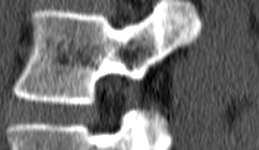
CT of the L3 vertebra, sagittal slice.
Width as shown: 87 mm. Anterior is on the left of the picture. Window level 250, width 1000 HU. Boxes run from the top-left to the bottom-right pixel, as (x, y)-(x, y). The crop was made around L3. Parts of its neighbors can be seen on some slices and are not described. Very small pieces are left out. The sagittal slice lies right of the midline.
The slice cuts L3 through the vertebral body, the right pedicle, the right superior articular process and the right lamina and pars region.
Position of the vertebral body of L3: box (12, 10)-(111, 107).
Position of the right pedicle of L3: box (104, 25)-(134, 77).
The right superior articular process of L3 is at box (135, 0)-(203, 54).
The right lamina and pars region of L3 is at box (129, 24)-(168, 80).